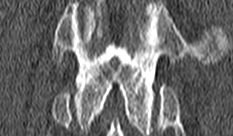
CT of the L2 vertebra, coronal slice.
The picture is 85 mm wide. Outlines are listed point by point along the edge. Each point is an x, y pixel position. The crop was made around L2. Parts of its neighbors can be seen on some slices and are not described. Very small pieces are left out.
Left transverse process of L2: outline 212,27 224,31 231,43 230,50 218,60 208,63 188,55 186,41 196,43.
The right superior articular process of L2 is at outline 73,0 78,0 80,3 79,17 81,31 85,39 84,47 64,45 56,31 58,19 64,7 69,1.
The left superior articular process of L2 is at outline 157,0 165,2 175,24 173,43 164,49 146,48 141,38 147,20 146,5.
Position of the right lamina and pars region of L2: outline 55,29 59,38 65,45 85,47 91,56 99,53 108,44 114,43 114,85 103,113 93,120 88,102 80,93 75,91 77,73 75,57 69,53 62,64 57,65 53,61 52,41.
Position of the left lamina and pars region of L2: outline 175,25 186,39 188,57 173,64 165,56 159,60 154,93 130,124 124,114 118,86 114,84 114,43 126,45 132,51 143,45 163,49 173,42.
Position of the right inferior articular process of L2: outline 75,91 86,98 92,112 93,123 86,132 81,131 76,121 73,101.
Left inferior articular process of L2: outline 155,92 156,102 152,132 149,135 144,135 133,125 142,106.
- Parts of L2 on this slice: the left transverse process, both superior articular processes, both laminae with the pars regions and both inferior articular processes.